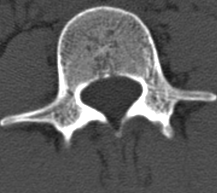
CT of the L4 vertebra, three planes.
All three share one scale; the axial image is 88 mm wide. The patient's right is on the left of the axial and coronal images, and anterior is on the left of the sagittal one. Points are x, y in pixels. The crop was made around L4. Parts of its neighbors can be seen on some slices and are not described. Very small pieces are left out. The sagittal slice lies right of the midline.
Image 1, axial, parts of L4: vertebral body of L4 at (99, 42); right pedicle of L4 at (66, 94); left pedicle of L4 at (154, 83); right transverse process of L4 at (43, 115); left transverse process of L4 at (180, 95); right superior articular process of L4 at (68, 130); left superior articular process of L4 at (166, 129); right lamina and pars region of L4 at (80, 114); left lamina and pars region of L4 at (146, 107).
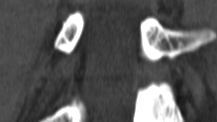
Image 2, coronal, parts of L4: right pedicle of L4 at (66, 41); left pedicle of L4 at (150, 30); left transverse process of L4 at (187, 41); left lamina and pars region of L4 at (166, 47).
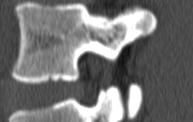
Image 3, sagittal, parts of L4: vertebral body of L4 at (51, 38); right pedicle of L4 at (94, 38); right superior articular process of L4 at (136, 23); right lamina and pars region of L4 at (113, 43); right inferior articular process of L4 at (135, 94).
Widths on image 1: right pedicle about 9 mm, left pedicle about 10 mm. The interpedicular distance on image 1 is about 24 mm.